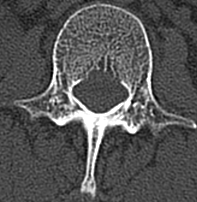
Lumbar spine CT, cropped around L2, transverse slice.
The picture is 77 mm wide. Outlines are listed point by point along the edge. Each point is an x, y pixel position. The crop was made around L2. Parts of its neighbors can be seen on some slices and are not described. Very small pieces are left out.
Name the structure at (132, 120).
The left lamina and pars region of L2.
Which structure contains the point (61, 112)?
The right lamina and pars region of L2.
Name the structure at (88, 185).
The spinous process of L2.
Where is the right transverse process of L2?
Outline (31, 97) (38, 97) (29, 113) (18, 107) (3, 105) (14, 99) (25, 99).
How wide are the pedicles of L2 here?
Widths on this slice: right pedicle about 9 mm, left pedicle about 10 mm.